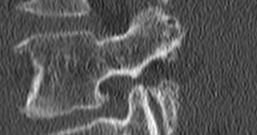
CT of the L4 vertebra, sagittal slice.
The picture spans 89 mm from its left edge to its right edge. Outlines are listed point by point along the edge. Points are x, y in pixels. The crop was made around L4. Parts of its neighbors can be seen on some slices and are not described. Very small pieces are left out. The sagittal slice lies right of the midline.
Findings: The slice cuts L4 through the vertebral body, the right pedicle, the right superior articular process, the right lamina and pars region and the right inferior articular process.
Position of the vertebral body of L4: outline 68,29 88,29 102,38 99,63 106,80 101,88 109,101 95,111 54,118 20,114 34,72 28,54 17,53 14,45 28,36.
Position of the right pedicle of L4: outline 127,32 129,75 106,79 98,64 100,38.
The right superior articular process of L4 is at outline 162,3 186,31 176,59 142,48 126,35 135,11.
Position of the right lamina and pars region of L4: outline 127,36 143,48 156,50 167,59 154,61 137,79 128,78.
Position of the right inferior articular process of L4: outline 168,82 178,86 180,103 178,124 172,134 165,134 158,106 148,91 150,86.